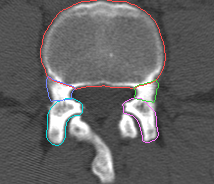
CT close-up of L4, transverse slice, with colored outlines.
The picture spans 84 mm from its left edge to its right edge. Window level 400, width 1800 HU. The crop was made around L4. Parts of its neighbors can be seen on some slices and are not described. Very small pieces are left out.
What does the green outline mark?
The left pedicle of L4.
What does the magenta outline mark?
The left superior articular process of L4.
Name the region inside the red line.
The vertebral body of L4.
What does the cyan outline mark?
The right superior articular process of L4.
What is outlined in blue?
The right pedicle of L4.